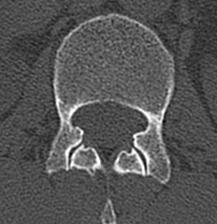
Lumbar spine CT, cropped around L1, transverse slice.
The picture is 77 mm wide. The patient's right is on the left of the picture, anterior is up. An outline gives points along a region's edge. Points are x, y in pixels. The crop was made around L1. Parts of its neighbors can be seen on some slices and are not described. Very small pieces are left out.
Parts of L1 on this slice: the vertebral body, both pedicles, both superior articular processes and the left lamina and pars region.
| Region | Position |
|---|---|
| vertebral body of L1 | outline 108,12 148,24 175,56 177,87 164,119 110,103 56,112 51,82 57,45 79,22 |
| right pedicle of L1 | outline 58,110 74,110 76,112 71,122 60,123 |
| left pedicle of L1 | outline 150,114 164,118 161,129 147,127 144,116 |
| right superior articular process of L1 | outline 69,124 80,126 84,130 83,142 71,153 70,170 48,176 45,173 45,159 52,141 58,129 |
| left superior articular process of L1 | outline 147,128 156,136 171,160 172,174 167,184 162,185 145,176 144,158 133,146 132,134 |
| left lamina and pars region of L1 | outline 147,127 161,129 162,136 164,140 164,145 166,151 156,137 |